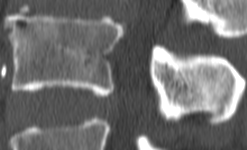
CT of the L4 vertebra, sagittal slice.
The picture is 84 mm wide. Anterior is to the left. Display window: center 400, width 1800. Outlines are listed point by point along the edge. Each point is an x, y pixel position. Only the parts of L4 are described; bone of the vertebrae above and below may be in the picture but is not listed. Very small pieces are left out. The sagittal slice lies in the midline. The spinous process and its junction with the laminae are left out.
Parts of L4 on this slice: the vertebral body.
{"vertebral body of L4": "outline (25, 8) (30, 16) (113, 16) (123, 22) (125, 33) (109, 56) (114, 93) (62, 87) (14, 93) (4, 19)"}